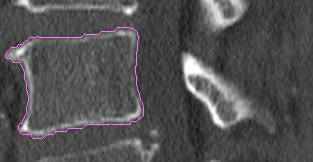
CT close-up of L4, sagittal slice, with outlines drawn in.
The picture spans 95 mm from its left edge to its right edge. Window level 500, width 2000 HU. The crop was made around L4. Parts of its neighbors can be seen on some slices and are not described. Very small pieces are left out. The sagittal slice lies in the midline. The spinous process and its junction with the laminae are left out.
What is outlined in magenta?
The vertebral body of L4.